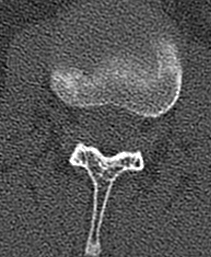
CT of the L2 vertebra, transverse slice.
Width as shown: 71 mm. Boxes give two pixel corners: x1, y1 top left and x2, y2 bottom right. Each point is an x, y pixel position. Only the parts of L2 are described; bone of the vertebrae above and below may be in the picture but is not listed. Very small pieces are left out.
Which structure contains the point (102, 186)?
The spinous process of L2.
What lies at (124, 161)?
The left lamina of L2.
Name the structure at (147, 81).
The vertebral body of L2.
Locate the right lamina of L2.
Box x1=68 y1=142 x2=106 y2=177.